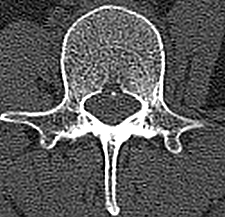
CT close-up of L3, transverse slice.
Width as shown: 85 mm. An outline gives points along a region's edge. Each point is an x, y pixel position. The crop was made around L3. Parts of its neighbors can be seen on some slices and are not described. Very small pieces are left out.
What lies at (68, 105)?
The right pedicle of L3.
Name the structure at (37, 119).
The right transverse process of L3.
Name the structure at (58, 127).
The right lamina and pars region of L3.
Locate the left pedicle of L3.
Outline 159,96 165,96 167,103 177,112 176,116 134,115 140,108 140,100.
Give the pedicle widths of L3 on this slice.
Widths on this slice: right pedicle about 9 mm, left pedicle about 10 mm.